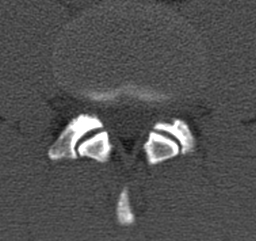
CT close-up of L3, transverse slice.
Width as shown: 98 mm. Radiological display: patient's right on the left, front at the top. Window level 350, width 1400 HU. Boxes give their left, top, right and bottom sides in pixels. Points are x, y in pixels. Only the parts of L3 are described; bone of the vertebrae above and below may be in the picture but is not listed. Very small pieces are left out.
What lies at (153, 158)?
The left lamina of L3.
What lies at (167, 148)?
The left inferior articular process of L3.
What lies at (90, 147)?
The right inferior articular process of L3.
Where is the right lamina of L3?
Box left=93, top=133, right=112, bottom=163.
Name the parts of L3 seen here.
Both laminae, both inferior articular processes and the spinous process.